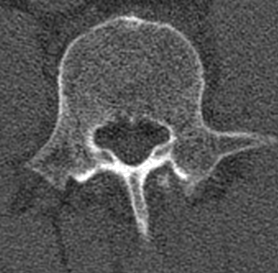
CT of the L4 vertebra, axial slice.
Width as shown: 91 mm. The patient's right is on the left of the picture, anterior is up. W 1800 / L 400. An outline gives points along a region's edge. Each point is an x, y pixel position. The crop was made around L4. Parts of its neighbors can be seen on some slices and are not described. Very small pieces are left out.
Vertebral body of L4: outline 130,13 187,34 205,67 202,113 164,127 101,127 57,111 55,78 65,46 90,26.
The right pedicle of L4 is at outline 57,111 77,120 101,126 95,134 98,146 80,149 46,149 44,147 55,124.
Left pedicle of L4: outline 197,113 202,113 207,122 217,129 215,141 190,146 164,144 167,138 165,125 176,123.
The right transverse process of L4 is at outline 42,147 46,148 46,160 42,169 36,173 26,167 26,162.
Left transverse process of L4: outline 241,129 270,134 277,139 277,143 267,148 253,149 223,159 215,141 216,131.
Position of the left superior articular process of L4: outline 192,179 197,179 199,184 197,191 190,197 185,195 184,188.
Position of the right lamina and pars region of L4: outline 98,145 111,147 126,162 136,164 138,198 130,200 123,182 106,172 84,185 70,179 64,190 52,187 36,175 46,159 46,149 94,148.
The left lamina and pars region of L4 is at outline 213,141 218,144 224,160 211,179 203,184 193,179 184,187 166,166 155,171 148,178 145,188 146,200 138,198 136,164 147,155 154,144 164,142 174,146 189,146.
The spinous process of L4 is at outline 136,198 146,200 149,208 147,248 142,246 131,210 131,200.
Findings: Parts of L4 on this slice: the vertebral body, both pedicles, both transverse processes, the left superior articular process, both laminae with the pars regions and the spinous process. Widths on this slice: right pedicle about 13 mm, left pedicle about 13 mm. On this slice the pedicles lie about 23 mm apart.